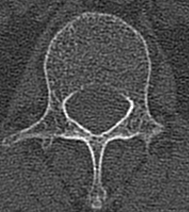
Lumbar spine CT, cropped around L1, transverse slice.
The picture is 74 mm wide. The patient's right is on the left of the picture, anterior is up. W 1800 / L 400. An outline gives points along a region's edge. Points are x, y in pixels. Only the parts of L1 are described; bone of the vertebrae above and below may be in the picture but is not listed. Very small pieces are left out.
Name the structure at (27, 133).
The right transverse process of L1.
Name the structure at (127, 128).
The left lamina and pars region of L1.
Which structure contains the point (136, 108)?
The left pedicle of L1.
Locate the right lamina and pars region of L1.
Outline 61,113 67,113 97,133 97,147 86,146 80,141 58,139 52,146 42,148 36,138 34,123 43,116.
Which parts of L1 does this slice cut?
The vertebral body, both pedicles, both transverse processes, both laminae with the pars regions and the spinous process.
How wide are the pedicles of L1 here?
Widths on this slice: right pedicle about 8 mm, left pedicle about 7 mm.